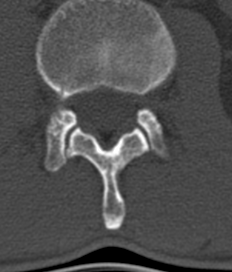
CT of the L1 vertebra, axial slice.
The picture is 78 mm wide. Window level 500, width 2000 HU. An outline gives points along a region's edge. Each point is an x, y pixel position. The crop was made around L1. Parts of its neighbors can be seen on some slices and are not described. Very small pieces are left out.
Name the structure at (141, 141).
The left inferior articular process of L1.
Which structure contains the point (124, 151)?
The left lamina of L1.
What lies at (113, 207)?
The spinous process of L1.
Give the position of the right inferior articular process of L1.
Outline 76,126 87,132 80,154 62,162 69,134.